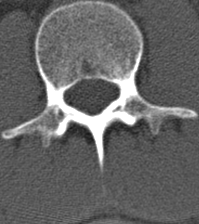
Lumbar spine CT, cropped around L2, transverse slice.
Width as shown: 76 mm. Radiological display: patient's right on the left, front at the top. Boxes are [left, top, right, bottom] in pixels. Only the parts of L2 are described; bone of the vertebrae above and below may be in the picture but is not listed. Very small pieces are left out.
Of L2, the slice shows the vertebral body, both pedicles, both transverse processes, both laminae with the pars regions and the spinous process. Width of the left pedicle on this slice: about 7 mm.
Vertebral body of L2: box [34, 0, 144, 88].
Right pedicle of L2: box [45, 85, 69, 106].
Position of the left pedicle of L2: box [114, 79, 145, 101].
Right transverse process of L2: box [1, 116, 38, 140].
Position of the left transverse process of L2: box [152, 105, 198, 119].
The right lamina and pars region of L2 is at box [36, 104, 98, 145].
Position of the left lamina and pars region of L2: box [95, 97, 161, 134].
Position of the spinous process of L2: box [92, 133, 105, 170].